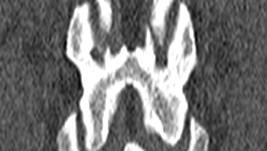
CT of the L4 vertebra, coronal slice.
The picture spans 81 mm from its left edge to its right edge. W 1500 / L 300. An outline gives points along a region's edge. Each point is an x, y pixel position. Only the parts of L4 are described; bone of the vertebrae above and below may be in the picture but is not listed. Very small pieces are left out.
Of L4, the slice shows both superior articular processes, both laminae with the pars regions and both inferior articular processes.
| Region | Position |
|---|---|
| right superior articular process of L4 | outline (82, 2) (90, 3) (97, 40) (94, 48) (73, 50) (67, 43) (67, 30) (75, 5) |
| left superior articular process of L4 | outline (180, 1) (191, 9) (197, 41) (196, 50) (182, 56) (167, 48) |
| right lamina and pars region of L4 | outline (67, 43) (74, 50) (94, 48) (93, 56) (99, 61) (99, 49) (105, 47) (113, 53) (121, 44) (133, 48) (133, 87) (129, 84) (121, 93) (109, 134) (102, 116) (94, 107) (79, 107) (80, 77) (65, 56) |
| left lamina and pars region of L4 | outline (146, 31) (152, 35) (160, 67) (166, 64) (168, 48) (182, 55) (197, 47) (198, 53) (198, 65) (186, 86) (189, 107) (170, 107) (166, 111) (160, 137) (145, 130) (140, 97) (133, 88) (133, 48) (142, 46) |
| right inferior articular process of L4 | outline (79, 107) (95, 107) (102, 115) (108, 138) (101, 150) (85, 150) |
| left inferior articular process of L4 | outline (169, 107) (188, 107) (185, 131) (175, 147) (166, 146) (160, 138) (163, 115) |